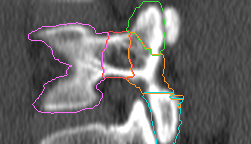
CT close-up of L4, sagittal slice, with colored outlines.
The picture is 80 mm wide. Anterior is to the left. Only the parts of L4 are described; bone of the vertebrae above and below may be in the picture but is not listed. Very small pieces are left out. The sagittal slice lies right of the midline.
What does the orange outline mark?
The right lamina and pars region of L4.
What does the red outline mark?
The right pedicle of L4.
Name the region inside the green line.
The right superior articular process of L4.
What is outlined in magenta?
The vertebral body of L4.
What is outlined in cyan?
The right inferior articular process of L4.